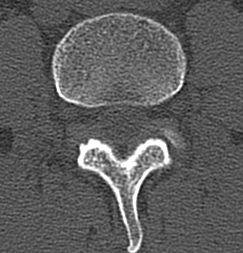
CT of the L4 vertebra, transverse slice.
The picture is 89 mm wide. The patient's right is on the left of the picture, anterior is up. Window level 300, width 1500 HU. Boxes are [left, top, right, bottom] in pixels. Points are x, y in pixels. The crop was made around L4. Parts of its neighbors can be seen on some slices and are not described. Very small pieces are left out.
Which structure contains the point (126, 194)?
The spinous process of L4.
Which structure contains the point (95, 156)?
The right lamina of L4.
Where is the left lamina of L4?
Box [125, 138, 171, 183].
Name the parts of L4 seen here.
The vertebral body, both laminae, the left inferior articular process and the spinous process.